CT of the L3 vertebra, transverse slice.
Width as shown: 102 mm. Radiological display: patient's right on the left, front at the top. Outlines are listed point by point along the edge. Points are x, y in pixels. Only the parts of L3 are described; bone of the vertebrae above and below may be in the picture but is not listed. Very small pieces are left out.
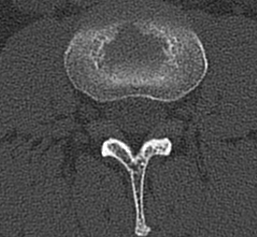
Findings: The slice cuts L3 through the vertebral body, both laminae and the spinous process.
Position of the vertebral body of L3: outline 142,16 180,24 200,37 209,71 197,89 172,103 145,99 102,103 75,89 62,64 72,34 90,24 130,18 130,23 119,27 117,40 109,47 109,61 139,65 147,62 148,57 156,58 154,53 159,49 157,41 143,37 131,24 137,21 133,18.
Position of the right lamina of L3: outline 110,137 120,139 130,146 136,155 137,168 127,171 113,158 101,157 100,145.
Position of the left lamina of L3: outline 161,137 168,137 172,141 173,149 171,155 168,157 155,156 147,168 138,168 136,154 144,142.
Spinous process of L3: outline 137,167 146,168 145,215 147,223 152,228 152,232 147,236 137,236 133,232 134,210 128,170.